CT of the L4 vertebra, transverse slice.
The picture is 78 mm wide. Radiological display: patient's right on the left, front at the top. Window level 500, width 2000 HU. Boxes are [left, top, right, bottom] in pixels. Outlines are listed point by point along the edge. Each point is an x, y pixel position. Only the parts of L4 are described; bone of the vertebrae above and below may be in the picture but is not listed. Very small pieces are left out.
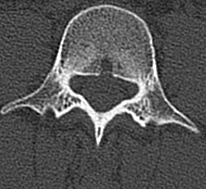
Parts of L4 on this slice: the vertebral body, both pedicles, both transverse processes, both laminae with the pars regions and the spinous process.
Position of the vertebral body of L4: box [54, 4, 159, 83].
Right pedicle of L4: box [38, 62, 75, 93].
Position of the left pedicle of L4: box [131, 75, 167, 103].
The right transverse process of L4 is at box [1, 90, 40, 114].
Position of the left transverse process of L4: outline 166,100 187,115 197,125 200,133 195,134 180,126 169,124 166,115.
The right lamina and pars region of L4 is at box [35, 92, 101, 131].
Position of the left lamina and pars region of L4: box [99, 99, 169, 131].
The spinous process of L4 is at box [94, 131, 103, 149].